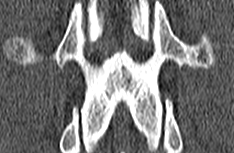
CT close-up of L2, coronal slice.
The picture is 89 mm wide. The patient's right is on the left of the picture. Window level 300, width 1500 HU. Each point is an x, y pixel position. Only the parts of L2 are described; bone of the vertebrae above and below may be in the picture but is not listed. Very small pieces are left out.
Position of the right transverse process of L2: (22, 50).
Position of the left transverse process of L2: (201, 54).
Right superior articular process of L2: (75, 34).
Position of the left superior articular process of L2: (161, 30).
Right lamina and pars region of L2: (102, 95).
The left lamina and pars region of L2 is at (139, 81).
Right inferior articular process of L2: (90, 137).
The left inferior articular process of L2 is at (154, 117).
- Parts of L2 on this slice: both transverse processes, both superior articular processes, both laminae with the pars regions and both inferior articular processes.